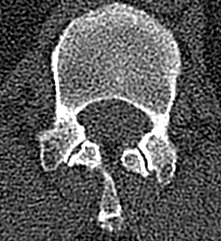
CT close-up of L1, transverse slice.
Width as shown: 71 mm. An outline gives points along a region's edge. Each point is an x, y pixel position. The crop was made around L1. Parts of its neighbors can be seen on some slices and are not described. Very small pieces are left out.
Of L1, the slice shows the vertebral body, both pedicles, both superior articular processes and both laminae with the pars regions. On this slice the right pedicle is about 8 mm wide.
Position of the vertebral body of L1: outline 112,2 145,10 173,32 183,70 170,116 146,115 119,101 82,109 55,100 50,55 61,30 86,9.
The right pedicle of L1 is at outline 56,101 84,109 79,115 78,121 62,123 55,120.
Position of the left pedicle of L1: outline 147,115 169,115 170,124 166,134 151,130.
Right superior articular process of L1: outline 80,126 85,129 86,139 74,150 66,163 55,170 45,171 41,166 40,154 49,145 51,139 57,134.
The left superior articular process of L1 is at outline 146,132 161,140 176,159 175,176 169,185 158,184 148,168 144,154 137,146 141,135.
Position of the right lamina and pars region of L1: outline 55,120 63,123 78,121 84,128 79,126 56,135 40,154 40,144 37,138 43,131 50,129.
The left lamina and pars region of L1 is at outline 150,130 168,135 169,139 177,149 176,159 169,149 152,133 149,133.